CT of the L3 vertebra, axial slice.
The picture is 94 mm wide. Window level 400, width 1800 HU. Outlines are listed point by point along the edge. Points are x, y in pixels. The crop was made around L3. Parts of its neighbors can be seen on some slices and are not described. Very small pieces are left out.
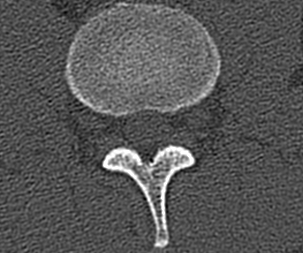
Of L3, the slice shows the vertebral body, both laminae and the spinous process.
Vertebral body of L3: outline 118,1 178,7 205,25 222,56 207,98 174,114 123,119 91,112 75,99 63,78 72,38 88,17.
Right lamina of L3: outline 122,146 136,150 146,162 152,160 154,180 135,182 126,174 102,168 104,156.
Position of the left lamina of L3: outline 167,145 189,149 196,158 195,165 177,172 170,180 154,180 152,158.
Position of the spinous process of L3: outline 150,180 169,180 166,200 169,244 161,250 153,245 154,228 150,210 136,182.